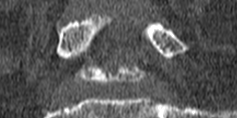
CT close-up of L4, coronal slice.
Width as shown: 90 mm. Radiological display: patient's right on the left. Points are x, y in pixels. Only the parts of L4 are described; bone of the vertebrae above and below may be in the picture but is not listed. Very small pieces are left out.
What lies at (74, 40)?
The right pedicle of L4.
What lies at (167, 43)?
The left pedicle of L4.
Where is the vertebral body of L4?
(100, 75); (88, 60); (95, 21).
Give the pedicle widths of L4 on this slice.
On this slice the right pedicle is about 15 mm wide and the left pedicle about 10 mm.